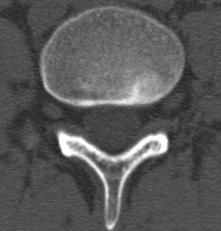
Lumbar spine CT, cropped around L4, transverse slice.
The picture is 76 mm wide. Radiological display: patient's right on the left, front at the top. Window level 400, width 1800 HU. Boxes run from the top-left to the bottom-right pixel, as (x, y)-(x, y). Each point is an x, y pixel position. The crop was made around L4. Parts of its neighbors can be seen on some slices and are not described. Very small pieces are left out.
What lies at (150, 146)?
The left lamina of L4.
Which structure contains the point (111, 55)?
The vertebral body of L4.
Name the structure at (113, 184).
The spinous process of L4.
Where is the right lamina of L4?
Box (56, 130)-(112, 177).
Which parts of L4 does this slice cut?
The vertebral body, both laminae and the spinous process.